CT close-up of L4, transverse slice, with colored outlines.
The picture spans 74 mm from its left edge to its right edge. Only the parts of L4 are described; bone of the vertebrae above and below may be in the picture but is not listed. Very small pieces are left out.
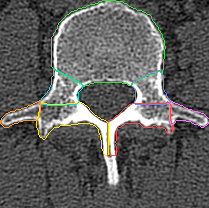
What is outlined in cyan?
The right pedicle of L4.
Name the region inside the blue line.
The left pedicle of L4.
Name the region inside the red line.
The left lamina and pars region of L4.
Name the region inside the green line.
The vertebral body of L4.
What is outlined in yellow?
The right lamina and pars region of L4.
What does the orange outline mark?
The right transverse process of L4.
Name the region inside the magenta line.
The left transverse process of L4.